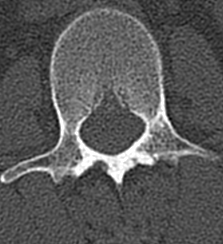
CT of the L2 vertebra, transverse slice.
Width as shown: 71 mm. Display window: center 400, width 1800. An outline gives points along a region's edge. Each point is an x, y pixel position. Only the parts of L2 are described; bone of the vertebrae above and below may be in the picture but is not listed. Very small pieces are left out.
The vertebral body of L2 is at outline 106,6 136,16 155,37 167,107 141,118 102,108 84,123 57,119 49,87 54,41 75,15.
Right pedicle of L2: outline 58,119 83,122 80,130 82,139 57,143.
Left pedicle of L2: outline 163,108 166,108 175,131 145,133 142,118.
The right transverse process of L2 is at outline 43,153 47,153 44,172 25,175 10,184 0,183 0,173 6,168.
Left transverse process of L2: outline 180,137 214,152 219,159 213,161 182,156.
Position of the right lamina and pars region of L2: outline 82,139 100,152 118,154 120,173 106,173 101,163 97,163 80,177 65,173 58,181 44,173 46,152 49,149 57,143.
Position of the left lamina and pars region of L2: outline 156,132 176,132 180,136 183,157 179,162 160,161 152,166 138,164 129,171 120,172 117,153 129,147 143,133.
Spinous process of L2: outline 123,171 127,172 123,184 121,188 117,188 107,173 114,174.
Findings: The slice cuts L2 through the vertebral body, both pedicles, both transverse processes, both laminae with the pars regions and the spinous process. On this slice the right pedicle is about 7 mm wide and the left pedicle about 8 mm. The interpedicular distance on this slice is about 20 mm.